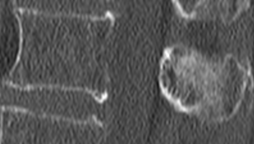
CT of the L1 vertebra, sagittal slice.
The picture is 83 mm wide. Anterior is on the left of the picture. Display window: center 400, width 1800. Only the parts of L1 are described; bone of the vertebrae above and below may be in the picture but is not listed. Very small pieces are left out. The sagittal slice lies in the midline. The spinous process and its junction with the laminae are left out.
Parts of L1 on this slice: the vertebral body.